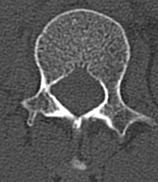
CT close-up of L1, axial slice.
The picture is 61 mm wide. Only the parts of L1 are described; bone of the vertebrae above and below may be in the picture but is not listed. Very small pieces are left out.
Of L1, the slice shows the vertebral body, both pedicles, the left transverse process, the left superior articular process and both laminae with the pars regions. Widths on this slice: right pedicle about 5 mm, left pedicle about 6 mm.